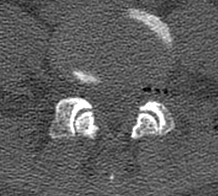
Lumbar spine CT, cropped around L4, axial slice.
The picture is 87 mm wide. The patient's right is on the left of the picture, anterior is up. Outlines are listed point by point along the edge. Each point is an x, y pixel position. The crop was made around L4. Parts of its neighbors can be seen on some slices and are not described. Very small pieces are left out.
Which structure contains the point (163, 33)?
The vertebral body of L4.
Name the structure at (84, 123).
The right inferior articular process of L4.
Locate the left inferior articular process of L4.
Outline 140,113 147,113 154,117 157,123 156,134 141,136 138,129.
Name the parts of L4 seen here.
The vertebral body, both laminae and both inferior articular processes.